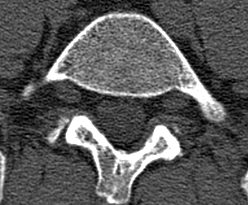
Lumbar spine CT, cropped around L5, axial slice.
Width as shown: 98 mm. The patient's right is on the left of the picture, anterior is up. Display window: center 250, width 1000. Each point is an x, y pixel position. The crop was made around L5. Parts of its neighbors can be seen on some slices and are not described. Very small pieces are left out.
Findings: Parts of L5 on this slice: the vertebral body, both pedicles, both laminae with the pars regions and the spinous process.
Position of the vertebral body of L5: (127, 55).
The right pedicle of L5 is at (50, 78).
Left pedicle of L5: (197, 91).
The right lamina and pars region of L5 is at (80, 131).
The left lamina and pars region of L5 is at (162, 143).
The spinous process of L5 is at (114, 183).